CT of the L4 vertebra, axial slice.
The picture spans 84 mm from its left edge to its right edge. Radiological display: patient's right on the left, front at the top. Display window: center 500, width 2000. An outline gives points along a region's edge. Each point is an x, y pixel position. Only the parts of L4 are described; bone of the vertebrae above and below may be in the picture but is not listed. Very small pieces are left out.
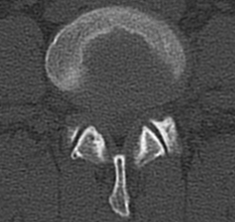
The slice cuts L4 through the vertebral body, both laminae, both inferior articular processes and the spinous process.
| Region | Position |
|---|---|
| vertebral body of L4 | outline 110,5 136,7 171,28 186,56 178,78 142,40 123,35 89,51 84,89 64,91 49,80 44,58 58,30 85,11 |
| right lamina of L4 | outline 95,128 106,143 108,161 104,164 82,159; outline 120,153 121,165 114,166 111,158 |
| left lamina of L4 | outline 142,132 142,138 156,160 137,168 129,155 |
| right inferior articular process of L4 | outline 90,126 94,126 95,131 85,154 82,159 72,159 70,153 78,137 84,129 |
| left inferior articular process of L4 | outline 143,126 152,128 162,141 165,147 163,157 155,159 147,148 141,135 |
| spinous process of L4 | outline 120,165 126,165 128,175 128,192 130,195 130,216 128,218 121,218 115,214 108,202 114,184 114,166 |